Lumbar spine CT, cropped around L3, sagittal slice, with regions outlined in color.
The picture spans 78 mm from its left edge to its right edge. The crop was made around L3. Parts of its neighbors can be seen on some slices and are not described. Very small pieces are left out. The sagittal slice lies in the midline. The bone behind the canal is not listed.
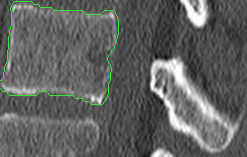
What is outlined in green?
The vertebral body of L3.